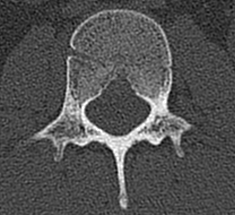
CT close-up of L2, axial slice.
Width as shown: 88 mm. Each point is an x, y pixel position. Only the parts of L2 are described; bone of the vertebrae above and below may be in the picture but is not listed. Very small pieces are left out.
The vertebral body of L2 is at (119, 50).
Right pedicle of L2: (71, 109).
The left pedicle of L2 is at (159, 108).
Position of the right transverse process of L2: (40, 134).
The right lamina and pars region of L2 is at (80, 133).
Position of the left lamina and pars region of L2: (154, 130).
Position of the spinous process of L2: (119, 157).
- Parts of L2 on this slice: the vertebral body, both pedicles, the right transverse process, both laminae with the pars regions and the spinous process.
- On this slice the pedicles lie about 23 mm apart.